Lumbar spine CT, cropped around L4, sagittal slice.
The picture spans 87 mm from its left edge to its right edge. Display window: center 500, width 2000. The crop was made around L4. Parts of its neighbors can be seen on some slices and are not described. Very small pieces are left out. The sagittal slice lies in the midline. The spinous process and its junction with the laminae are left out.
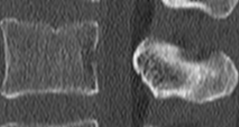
- Parts of L4 on this slice: the vertebral body.
- Midline anteroposterior diameter of the bony canal: about 13 mm.